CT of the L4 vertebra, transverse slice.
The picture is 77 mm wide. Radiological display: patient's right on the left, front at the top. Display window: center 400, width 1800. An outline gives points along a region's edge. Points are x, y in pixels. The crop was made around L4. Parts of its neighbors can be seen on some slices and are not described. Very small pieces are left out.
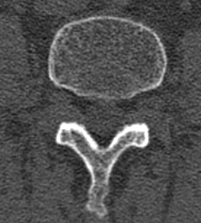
Vertebral body of L4: outline 98,13 128,16 162,36 169,68 160,90 106,103 82,99 48,80 54,31.
Right lamina of L4: outline 63,121 76,121 86,126 101,145 99,165 85,165 70,149 55,143 58,124.
Position of the left lamina of L4: outline 132,122 145,122 149,126 149,146 146,149 135,147 128,149 114,166 99,165 101,147 105,146 125,124.
Spinous process of L4: outline 86,165 114,166 109,179 109,193 105,200 108,214 103,219 84,208 90,184 90,175.
- Of L4, the slice shows the vertebral body, both laminae and the spinous process.